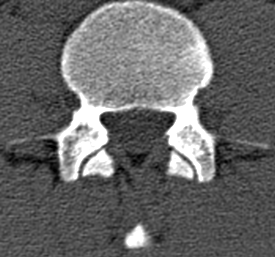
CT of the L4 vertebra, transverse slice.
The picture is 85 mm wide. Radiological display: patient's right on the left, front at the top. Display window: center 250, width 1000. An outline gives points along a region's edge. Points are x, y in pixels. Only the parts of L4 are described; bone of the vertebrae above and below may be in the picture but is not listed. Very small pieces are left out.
Parts of L4 on this slice: the vertebral body, both pedicles, both superior articular processes and both laminae with the pars regions.
The vertebral body of L4 is at outline (122, 0) (172, 6) (201, 29) (216, 72) (195, 101) (168, 112) (115, 112) (67, 89) (59, 65) (67, 36) (98, 6).
The right pedicle of L4 is at outline (80, 101) (92, 102) (115, 112) (103, 114) (102, 125) (88, 128) (67, 127).
Position of the left pedicle of L4: outline (192, 101) (199, 110) (199, 118) (204, 129) (186, 129) (173, 125) (175, 117) (168, 110).
The right superior articular process of L4 is at outline (94, 125) (107, 129) (108, 143) (82, 163) (76, 181) (63, 181) (59, 176) (59, 156) (64, 146) (82, 130).
The left superior articular process of L4 is at outline (172, 125) (186, 128) (213, 150) (216, 175) (212, 181) (199, 182) (190, 161) (168, 144) (166, 131).
Position of the right lamina and pars region of L4: outline (66, 127) (85, 128) (64, 147) (59, 156) (56, 136).
The left lamina and pars region of L4 is at outline (186, 129) (205, 129) (212, 133) (216, 137) (215, 154) (206, 143).